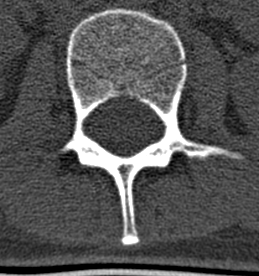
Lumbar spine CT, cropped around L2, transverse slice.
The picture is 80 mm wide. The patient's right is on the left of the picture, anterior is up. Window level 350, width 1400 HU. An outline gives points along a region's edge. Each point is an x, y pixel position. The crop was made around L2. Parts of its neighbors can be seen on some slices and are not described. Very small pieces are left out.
The slice cuts L2 through the vertebral body, both pedicles, the left transverse process, both laminae with the pars regions and the spinous process. On this slice the left pedicle is about 5 mm wide.
Vertebral body of L2: outline 109,7 143,10 175,26 189,65 179,109 154,113 127,99 92,113 74,110 64,63 69,32.
The right pedicle of L2 is at outline 76,110 90,113 84,123 85,134 74,134.
Position of the left pedicle of L2: outline 172,109 179,109 180,128 186,139 165,133 165,126 156,113.
Position of the left transverse process of L2: outline 201,144 223,147 231,152 242,155 243,159 232,159 226,156 218,155 206,156 200,145.
Position of the right lamina and pars region of L2: outline 73,134 86,134 115,154 126,156 128,187 115,186 103,170 80,166 74,153 62,151.
Position of the left lamina and pars region of L2: outline 164,132 196,142 206,157 198,160 176,154 169,167 145,169 136,179 134,187 128,187 126,156 158,140.
Spinous process of L2: outline 116,186 134,187 138,239 133,244 121,243 123,222.